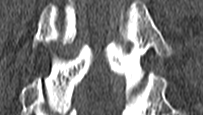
CT close-up of L4, coronal slice.
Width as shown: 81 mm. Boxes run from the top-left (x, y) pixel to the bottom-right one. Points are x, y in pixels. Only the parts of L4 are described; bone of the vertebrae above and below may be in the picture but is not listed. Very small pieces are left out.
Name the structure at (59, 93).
The right inferior articular process of L4.
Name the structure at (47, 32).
The right superior articular process of L4.
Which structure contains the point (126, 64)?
The left lamina and pars region of L4.
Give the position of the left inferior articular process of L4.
Box (125, 71) to (145, 96).
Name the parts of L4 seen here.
Both superior articular processes, both laminae with the pars regions and both inferior articular processes.